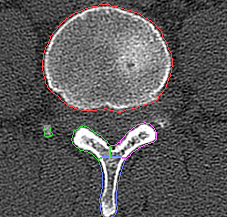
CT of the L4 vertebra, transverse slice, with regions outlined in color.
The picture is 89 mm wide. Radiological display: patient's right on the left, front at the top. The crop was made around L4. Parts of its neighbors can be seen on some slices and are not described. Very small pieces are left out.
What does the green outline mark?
The right lamina of L4.
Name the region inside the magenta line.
The left lamina of L4.
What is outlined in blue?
The spinous process of L4.
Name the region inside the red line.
The vertebral body of L4.